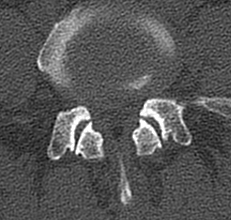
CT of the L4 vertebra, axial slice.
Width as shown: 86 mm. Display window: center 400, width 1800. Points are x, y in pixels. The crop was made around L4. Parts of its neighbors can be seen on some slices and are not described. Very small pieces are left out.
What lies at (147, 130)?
The left inferior articular process of L4.
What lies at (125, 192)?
The spinous process of L4.
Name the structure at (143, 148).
The left lamina of L4.
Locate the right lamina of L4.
(96, 152).